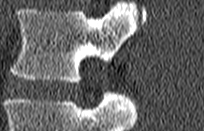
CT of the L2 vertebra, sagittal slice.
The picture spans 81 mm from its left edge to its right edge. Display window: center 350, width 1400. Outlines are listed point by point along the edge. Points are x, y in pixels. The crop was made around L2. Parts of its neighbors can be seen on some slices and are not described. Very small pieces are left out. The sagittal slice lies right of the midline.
The slice cuts L2 through the vertebral body, the right pedicle, the right superior articular process and the right lamina and pars region.
The vertebral body of L2 is at outline (17, 9) (79, 10) (91, 17) (82, 82) (22, 80) (10, 73) (21, 47).
The right pedicle of L2 is at outline (91, 17) (104, 17) (106, 32) (104, 61) (88, 55) (86, 29).
Right superior articular process of L2: outline (116, 2) (126, 2) (127, 8) (138, 22) (132, 35) (113, 32) (104, 19) (111, 5).
Right lamina and pars region of L2: outline (104, 19) (109, 28) (114, 32) (129, 35) (109, 64) (104, 61) (106, 55).